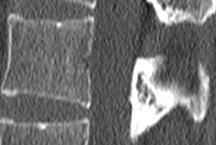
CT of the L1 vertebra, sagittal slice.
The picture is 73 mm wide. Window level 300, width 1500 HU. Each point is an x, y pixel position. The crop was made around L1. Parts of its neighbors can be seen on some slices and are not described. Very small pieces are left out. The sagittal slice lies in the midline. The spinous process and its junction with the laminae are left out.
- The slice cuts L1 through the vertebral body.
- Body height: about 28 mm anterior, 25 mm central, 31 mm posterior.
Position of the vertebral body of L1: (52, 59).